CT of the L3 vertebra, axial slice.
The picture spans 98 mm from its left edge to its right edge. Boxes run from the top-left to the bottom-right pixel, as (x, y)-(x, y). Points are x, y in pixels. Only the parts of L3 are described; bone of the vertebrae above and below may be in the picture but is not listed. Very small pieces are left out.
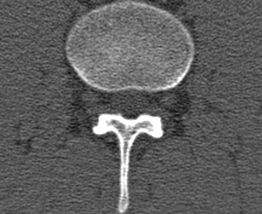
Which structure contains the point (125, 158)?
The spinous process of L3.
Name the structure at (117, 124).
The right lamina of L3.
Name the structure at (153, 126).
The left lamina of L3.
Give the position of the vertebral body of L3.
Box (63, 0)-(196, 93).